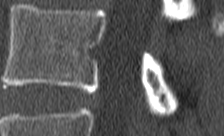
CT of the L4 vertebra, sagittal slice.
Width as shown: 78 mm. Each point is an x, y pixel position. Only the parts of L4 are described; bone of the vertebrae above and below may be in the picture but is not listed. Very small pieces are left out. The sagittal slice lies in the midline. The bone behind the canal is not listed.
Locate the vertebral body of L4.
(46, 47).
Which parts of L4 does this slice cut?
The vertebral body.
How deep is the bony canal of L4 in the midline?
The bony canal measures about 15 mm from front to back in the midline.